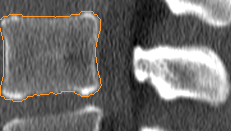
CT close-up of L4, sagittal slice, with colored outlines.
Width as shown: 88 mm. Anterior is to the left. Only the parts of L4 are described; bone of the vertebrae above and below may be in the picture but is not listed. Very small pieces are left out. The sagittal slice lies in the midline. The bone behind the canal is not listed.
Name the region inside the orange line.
The vertebral body of L4.